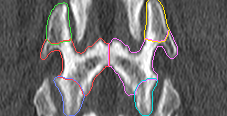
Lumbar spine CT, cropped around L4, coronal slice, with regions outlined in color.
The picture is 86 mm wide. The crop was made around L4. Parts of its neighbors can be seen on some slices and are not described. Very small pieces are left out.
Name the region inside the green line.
The right superior articular process of L4.
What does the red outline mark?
The right lamina and pars region of L4.
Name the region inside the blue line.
The right inferior articular process of L4.
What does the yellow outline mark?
The left superior articular process of L4.
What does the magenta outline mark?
The left lamina and pars region of L4.
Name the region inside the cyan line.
The left inferior articular process of L4.